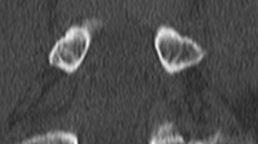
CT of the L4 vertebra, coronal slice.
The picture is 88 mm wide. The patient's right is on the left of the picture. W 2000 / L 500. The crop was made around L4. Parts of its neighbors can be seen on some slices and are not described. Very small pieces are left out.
The slice cuts L4 through the vertebral body and both pedicles. On this slice the right pedicle is about 12 mm wide and the left pedicle about 15 mm.